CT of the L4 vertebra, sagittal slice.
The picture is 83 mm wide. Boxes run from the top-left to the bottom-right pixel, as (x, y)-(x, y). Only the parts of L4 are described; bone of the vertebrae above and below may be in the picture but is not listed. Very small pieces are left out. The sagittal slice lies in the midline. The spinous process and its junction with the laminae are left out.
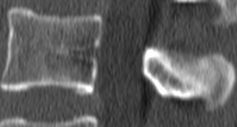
Findings: Of L4, the slice shows the vertebral body. The body is about 30 mm high at the front, 25 mm centrally and 28 mm at the back.
The vertebral body of L4 is at box (0, 8)-(105, 94).